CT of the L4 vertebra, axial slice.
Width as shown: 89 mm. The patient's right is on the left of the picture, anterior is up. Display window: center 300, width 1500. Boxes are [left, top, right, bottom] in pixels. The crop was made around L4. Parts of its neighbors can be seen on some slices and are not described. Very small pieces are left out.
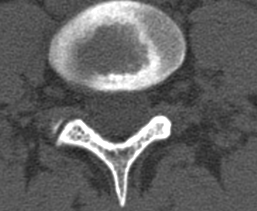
{"vertebral body of L4": "box [49, 0, 186, 93]", "right lamina of L4": "box [56, 118, 121, 160]", "left lamina of L4": "box [121, 114, 172, 158]", "spinous process of L4": "box [102, 156, 138, 209]"}
The slice cuts L4 through the vertebral body, both laminae and the spinous process.